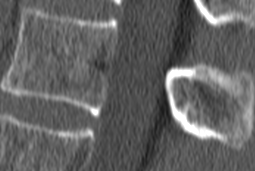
Lumbar spine CT, cropped around L1, sagittal slice.
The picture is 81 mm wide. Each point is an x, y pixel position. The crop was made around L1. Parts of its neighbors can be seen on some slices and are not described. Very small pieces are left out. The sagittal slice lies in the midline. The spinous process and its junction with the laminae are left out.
The vertebral body of L1 is at (56, 58).
- The slice cuts L1 through the vertebral body.
- Body height: about 29 mm anterior, 28 mm central, 32 mm posterior.
- The bony canal measures about 18 mm from front to back in the midline.